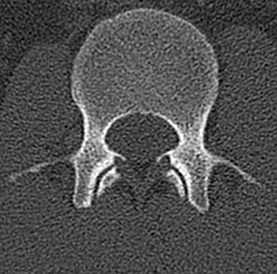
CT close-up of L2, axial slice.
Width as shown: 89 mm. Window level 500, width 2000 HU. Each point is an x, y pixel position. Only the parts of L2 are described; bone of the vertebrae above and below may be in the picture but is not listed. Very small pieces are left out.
Vertebral body of L2: (145, 61).
The right pedicle of L2 is at (92, 132).
Left pedicle of L2: (196, 135).
Position of the right transverse process of L2: (33, 169).
Position of the left transverse process of L2: (219, 160).
Position of the right superior articular process of L2: (93, 164).
Position of the left superior articular process of L2: (182, 156).
Position of the right lamina and pars region of L2: (84, 148).
The left lamina and pars region of L2 is at (206, 160).
Of L2, the slice shows the vertebral body, both pedicles, both transverse processes, both superior articular processes and both laminae with the pars regions. The interpedicular distance on this slice is about 23 mm.